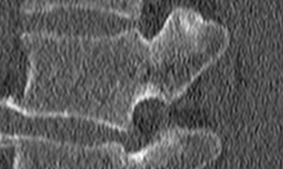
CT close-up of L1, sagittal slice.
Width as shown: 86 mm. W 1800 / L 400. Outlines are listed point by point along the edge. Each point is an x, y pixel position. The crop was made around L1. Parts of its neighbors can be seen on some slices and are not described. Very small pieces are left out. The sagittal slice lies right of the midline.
The slice cuts L1 through the vertebral body, the right pedicle, the right superior articular process and the right lamina and pars region.
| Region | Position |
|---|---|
| vertebral body of L1 | outline 124,29 142,37 139,102 125,133 75,119 29,119 2,106 26,80 25,32 |
| right pedicle of L1 | outline 143,36 148,39 155,37 157,54 154,99 140,102 137,83 142,61 |
| right superior articular process of L1 | outline 174,6 196,9 229,31 224,55 201,77 158,55 155,36 |
| right lamina and pars region of L1 | outline 157,49 164,60 201,75 186,94 171,105 163,105 154,99 |